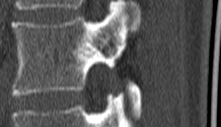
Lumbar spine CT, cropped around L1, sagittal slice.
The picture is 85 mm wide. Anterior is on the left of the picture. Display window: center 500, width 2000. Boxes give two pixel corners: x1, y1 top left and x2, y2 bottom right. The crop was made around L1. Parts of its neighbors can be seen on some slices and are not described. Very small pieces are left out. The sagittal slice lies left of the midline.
Of L1, the slice shows the vertebral body, the left pedicle, the left superior articular process, the left lamina and pars region and the left inferior articular process.
Position of the vertebral body of L1: box x1=11 y1=17 x2=89 y2=98.
The left pedicle of L1 is at box x1=84 y1=22 x2=102 y2=69.
The left superior articular process of L1 is at box x1=102 y1=0 x2=131 y2=38.
The left lamina and pars region of L1 appears in 2 pieces: box x1=100 y1=22 x2=128 y2=69; box x1=124 y1=80 x2=140 y2=90.
The left inferior articular process of L1 is at box x1=125 y1=90 x2=142 y2=119.